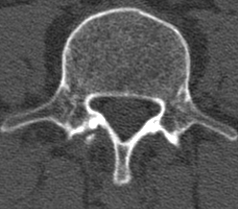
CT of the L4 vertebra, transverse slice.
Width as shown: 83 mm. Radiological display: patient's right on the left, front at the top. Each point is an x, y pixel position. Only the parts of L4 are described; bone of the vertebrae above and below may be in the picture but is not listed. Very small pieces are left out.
Position of the vertebral body of L4: (125, 51).
Right pedicle of L4: (68, 96).
Left pedicle of L4: (177, 102).
Position of the right transverse process of L4: (42, 113).
The left transverse process of L4 is at (229, 133).
Position of the right lamina and pars region of L4: (74, 122).
Position of the left lamina and pars region of L4: (171, 127).
The spinous process of L4 is at (122, 175).
- Of L4, the slice shows the vertebral body, both pedicles, both transverse processes, both laminae with the pars regions and the spinous process.
- On this slice the pedicles lie about 24 mm apart.